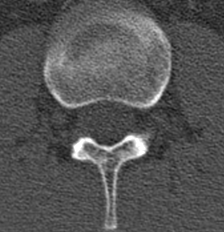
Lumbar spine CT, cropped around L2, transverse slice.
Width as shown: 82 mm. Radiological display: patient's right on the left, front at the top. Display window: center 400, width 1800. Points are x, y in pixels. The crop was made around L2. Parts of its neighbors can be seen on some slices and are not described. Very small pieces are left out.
Parts of L2 on this slice: the vertebral body, both laminae and the spinous process.
{"vertebral body of L2": "(132, 65)", "right lamina of L2": "(86, 149)", "left lamina of L2": "(133, 146)", "spinous process of L2": "(109, 174)"}